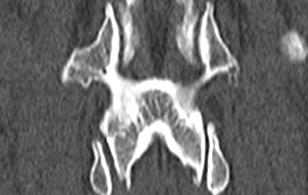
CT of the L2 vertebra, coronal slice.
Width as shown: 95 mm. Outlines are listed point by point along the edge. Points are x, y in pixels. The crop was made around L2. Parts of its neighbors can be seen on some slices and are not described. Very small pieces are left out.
The left transverse process of L2 is at outline (289, 32) (299, 33) (306, 43) (307, 55) (303, 61) (290, 60) (285, 53) (281, 39).
Position of the right superior articular process of L2: outline (107, 2) (114, 6) (120, 29) (120, 63) (114, 69) (100, 63) (93, 47).
Position of the left superior articular process of L2: outline (206, 2) (213, 3) (225, 41) (221, 57) (209, 65) (201, 64) (198, 53) (200, 19).
Position of the right lamina and pars region of L2: outline (90, 44) (102, 64) (119, 67) (126, 78) (158, 77) (158, 136) (131, 168) (122, 144) (99, 131) (110, 102) (108, 89) (100, 82) (90, 87) (62, 82) (71, 51).
Left lamina and pars region of L2: outline (225, 44) (237, 57) (239, 72) (217, 74) (199, 90) (196, 102) (207, 128) (193, 136) (187, 151) (188, 162) (183, 165) (158, 137) (158, 77) (182, 85) (193, 84) (201, 76) (202, 64) (216, 61).
Position of the right inferior articular process of L2: outline (104, 135) (113, 135) (125, 149) (126, 159) (131, 168) (129, 189) (116, 175).
Position of the left inferior articular process of L2: outline (209, 125) (213, 125) (214, 134) (207, 143) (203, 177) (200, 184) (194, 184) (192, 171) (187, 166) (189, 142) (199, 129).
Of L2, the slice shows the left transverse process, both superior articular processes, both laminae with the pars regions and both inferior articular processes.